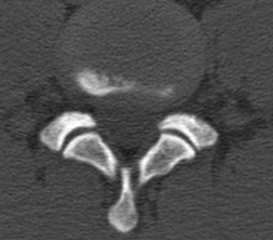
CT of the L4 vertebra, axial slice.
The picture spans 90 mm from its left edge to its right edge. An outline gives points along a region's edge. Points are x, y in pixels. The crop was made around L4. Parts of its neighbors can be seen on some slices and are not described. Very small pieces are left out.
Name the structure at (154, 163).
The left lamina of L4.
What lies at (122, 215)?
The spinous process of L4.
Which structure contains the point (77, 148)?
The right inferior articular process of L4.
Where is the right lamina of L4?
Outline (97, 135) (102, 136) (117, 157) (118, 170) (113, 179) (81, 162) (87, 155).